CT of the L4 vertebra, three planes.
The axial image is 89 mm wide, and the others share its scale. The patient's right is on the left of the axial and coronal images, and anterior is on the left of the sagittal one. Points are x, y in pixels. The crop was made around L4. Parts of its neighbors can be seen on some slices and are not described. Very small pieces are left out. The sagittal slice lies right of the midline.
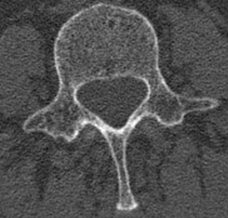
Image 1, axial, parts of L4: vertebral body of L4 at (101, 42); right pedicle of L4 at (66, 94); left pedicle of L4 at (157, 88); right transverse process of L4 at (38, 120); left transverse process of L4 at (190, 105); right lamina and pars region of L4 at (65, 122); left lamina and pars region of L4 at (167, 113); spinous process of L4 at (126, 202).
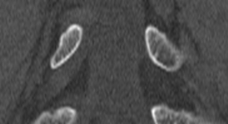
Image 2, coronal, parts of L4: right pedicle of L4 at (70, 40); left pedicle of L4 at (161, 51).
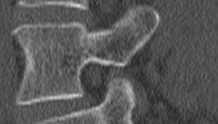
Image 3, sagittal, parts of L4: vertebral body of L4 at (52, 71); right pedicle of L4 at (93, 48); right superior articular process of L4 at (138, 24); right lamina and pars region of L4 at (119, 52).
On image 1 the right pedicle is about 9 mm wide. Midline anteroposterior diameter of the bony canal: about 19 mm.